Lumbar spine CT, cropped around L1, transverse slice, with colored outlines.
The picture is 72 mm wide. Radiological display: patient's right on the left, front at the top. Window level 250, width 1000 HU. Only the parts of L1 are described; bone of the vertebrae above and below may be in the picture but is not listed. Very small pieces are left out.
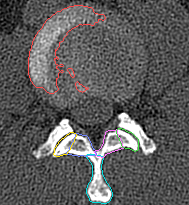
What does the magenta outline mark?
The left lamina of L1.
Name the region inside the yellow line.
The right inferior articular process of L1.
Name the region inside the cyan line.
The spinous process of L1.
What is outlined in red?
The vertebral body of L1.
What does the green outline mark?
The left inferior articular process of L1.
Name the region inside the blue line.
The right lamina of L1.